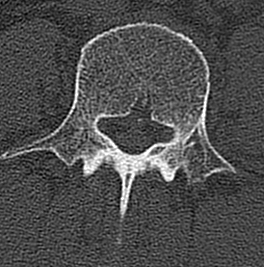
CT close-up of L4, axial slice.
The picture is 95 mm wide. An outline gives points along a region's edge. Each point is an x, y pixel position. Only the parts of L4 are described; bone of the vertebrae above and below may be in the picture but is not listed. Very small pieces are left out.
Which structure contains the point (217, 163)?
The left transverse process of L4.
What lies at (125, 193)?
The spinous process of L4.
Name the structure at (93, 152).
The right lamina and pars region of L4.
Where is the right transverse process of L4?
Outline 57,129 59,140 55,153 39,151 11,160 0,159 4,151 44,137.
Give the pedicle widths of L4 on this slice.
On this slice the right pedicle is about 12 mm wide and the left pedicle about 13 mm.